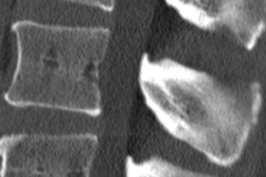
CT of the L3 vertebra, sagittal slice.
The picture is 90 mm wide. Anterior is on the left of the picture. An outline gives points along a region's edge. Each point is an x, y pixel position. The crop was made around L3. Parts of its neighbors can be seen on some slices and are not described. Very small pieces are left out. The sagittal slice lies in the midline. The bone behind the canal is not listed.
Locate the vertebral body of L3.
Outline 16,19 113,28 102,67 103,116 3,103 15,63 9,30.
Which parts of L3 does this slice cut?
The vertebral body.
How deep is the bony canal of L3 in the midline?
The bony canal measures about 11 mm from front to back in the midline.